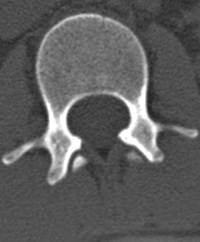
CT of the L2 vertebra, axial slice.
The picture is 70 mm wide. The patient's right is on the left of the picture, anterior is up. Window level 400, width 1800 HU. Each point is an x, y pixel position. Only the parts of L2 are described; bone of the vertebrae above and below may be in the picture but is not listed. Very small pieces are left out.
The vertebral body of L2 is at (87, 54).
Right pedicle of L2: (55, 119).
Left pedicle of L2: (137, 108).
Position of the right transverse process of L2: (9, 158).
Left transverse process of L2: (185, 132).
The right superior articular process of L2 is at (63, 150).
Left superior articular process of L2: (145, 143).
The right lamina and pars region of L2 is at (50, 137).
Left lamina and pars region of L2: (147, 124).
Findings: Of L2, the slice shows the vertebral body, both pedicles, both transverse processes, both superior articular processes and both laminae with the pars regions.